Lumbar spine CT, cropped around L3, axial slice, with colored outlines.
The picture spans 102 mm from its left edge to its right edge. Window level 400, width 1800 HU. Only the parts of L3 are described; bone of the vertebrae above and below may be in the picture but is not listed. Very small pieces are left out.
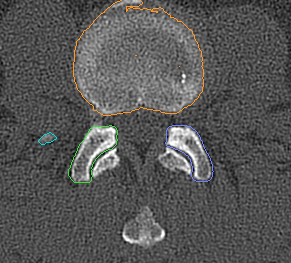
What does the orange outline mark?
The vertebral body of L3.
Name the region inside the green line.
The right superior articular process of L3.
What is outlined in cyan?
The right transverse process of L3.
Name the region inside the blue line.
The left superior articular process of L3.